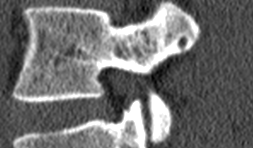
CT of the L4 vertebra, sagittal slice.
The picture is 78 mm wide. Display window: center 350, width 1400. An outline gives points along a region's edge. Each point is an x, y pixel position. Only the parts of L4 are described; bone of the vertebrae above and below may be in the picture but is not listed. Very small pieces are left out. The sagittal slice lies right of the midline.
Findings: The slice cuts L4 through the vertebral body, the right pedicle, the right superior articular process, the right lamina and pars region and the right inferior articular process.
The vertebral body of L4 is at outline (26, 4) (94, 6) (114, 16) (102, 75) (106, 98) (10, 100) (26, 40).
Right pedicle of L4: outline (127, 24) (133, 24) (134, 29) (133, 73) (105, 67) (107, 42) (113, 26).
Position of the right superior articular process of L4: outline (159, 0) (173, 0) (198, 21) (201, 33) (188, 52) (170, 56) (142, 41) (138, 23) (152, 14).
Right lamina and pars region of L4: outline (137, 23) (142, 40) (149, 48) (170, 55) (152, 75) (133, 73) (133, 24).
The right inferior articular process of L4 is at outline (149, 93) (157, 93) (167, 101) (173, 118) (169, 137) (158, 144) (153, 144) (150, 137) (151, 119) (147, 110).